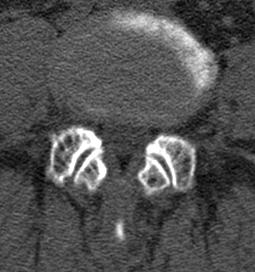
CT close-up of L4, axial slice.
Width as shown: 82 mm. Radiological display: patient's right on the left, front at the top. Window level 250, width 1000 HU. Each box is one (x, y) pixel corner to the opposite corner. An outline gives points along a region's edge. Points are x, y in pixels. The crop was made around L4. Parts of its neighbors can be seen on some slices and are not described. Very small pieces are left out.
Vertebral body of L4: outline 116,10 163,14 181,25 214,53 218,66 214,90 200,93 176,53 162,44 141,36 106,36 106,20.
Position of the left lamina of L4: outline 138,168 141,168 141,173 142,174 142,179 143,180 144,186 151,194 152,193 151,196 145,196 143,193 143,189 140,185 138,178 137,177 137,169.
Position of the right inferior articular process of L4: box (72, 148) to (107, 192).
Position of the left inferior articular process of L4: box (141, 157) to (171, 194).
- Parts of L4 on this slice: the vertebral body, the left lamina and both inferior articular processes.